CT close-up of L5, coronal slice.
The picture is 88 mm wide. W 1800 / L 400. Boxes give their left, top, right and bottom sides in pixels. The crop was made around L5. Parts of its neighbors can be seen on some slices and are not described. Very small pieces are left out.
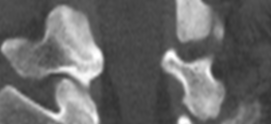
Of L5, the slice shows the right transverse process, both superior articular processes, both laminae with the pars regions and the left inferior articular process.
The right transverse process of L5 is at box left=0, top=36, right=40, bottom=79.
Right superior articular process of L5: box left=42, top=5, right=89, bottom=42.
Position of the left superior articular process of L5: box left=214, top=21, right=226, bottom=37.
Position of the right lamina and pars region of L5: box left=28, top=34, right=105, bottom=86.
The left lamina and pars region of L5 is at box left=158, top=47, right=216, bottom=90.
The left inferior articular process of L5 is at box left=181, top=72, right=228, bottom=123.